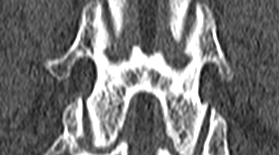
CT close-up of L4, coronal slice.
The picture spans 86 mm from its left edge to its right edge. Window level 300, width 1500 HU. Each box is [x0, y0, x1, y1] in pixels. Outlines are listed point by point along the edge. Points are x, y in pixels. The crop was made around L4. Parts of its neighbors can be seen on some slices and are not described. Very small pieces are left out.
The slice cuts L4 through both superior articular processes, both laminae with the pars regions and both inferior articular processes.
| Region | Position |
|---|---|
| right superior articular process of L4 | box [77, 0, 112, 46] |
| left superior articular process of L4 | box [185, 2, 221, 56] |
| right lamina and pars region of L4 | outline 76,35 85,45 109,46 107,55 114,62 126,58 132,46 144,51 144,92 133,98 118,134 104,106 87,99 95,80 95,68 89,59 79,60 68,79 55,79 47,67 69,48 |
| left lamina and pars region of L4 | box [144, 47, 233, 136] |
| right inferior articular process of L4 | box [85, 99, 117, 149] |
| left inferior articular process of L4 | box [169, 105, 208, 154] |